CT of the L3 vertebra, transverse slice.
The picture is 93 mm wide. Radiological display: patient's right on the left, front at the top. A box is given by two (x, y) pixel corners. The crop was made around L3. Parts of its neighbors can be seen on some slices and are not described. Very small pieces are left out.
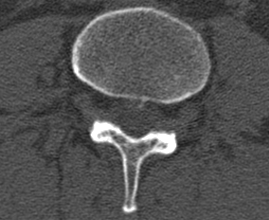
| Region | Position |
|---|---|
| vertebral body of L3 | box (71, 5)-(212, 107) |
| right lamina of L3 | box (89, 120)-(133, 162) |
| left lamina of L3 | box (131, 130)-(178, 164) |
| spinous process of L3 | box (122, 160)-(141, 214) |
Parts of L3 on this slice: the vertebral body, both laminae and the spinous process.